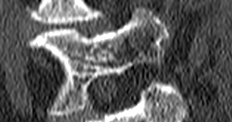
CT close-up of L5, sagittal slice.
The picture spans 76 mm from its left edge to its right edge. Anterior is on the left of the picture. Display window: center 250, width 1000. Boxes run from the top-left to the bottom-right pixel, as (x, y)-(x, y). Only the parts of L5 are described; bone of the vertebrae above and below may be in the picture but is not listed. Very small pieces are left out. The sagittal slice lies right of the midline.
Findings: Parts of L5 on this slice: the vertebral body, the right pedicle, the right superior articular process and the right lamina and pars region.
The vertebral body of L5 is at box (27, 28)-(101, 115).
Position of the right pedicle of L5: box (90, 30)-(119, 81).
The right superior articular process of L5 is at box (119, 6)-(167, 48).
The right lamina and pars region of L5 is at box (117, 28)-(163, 74).